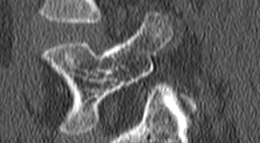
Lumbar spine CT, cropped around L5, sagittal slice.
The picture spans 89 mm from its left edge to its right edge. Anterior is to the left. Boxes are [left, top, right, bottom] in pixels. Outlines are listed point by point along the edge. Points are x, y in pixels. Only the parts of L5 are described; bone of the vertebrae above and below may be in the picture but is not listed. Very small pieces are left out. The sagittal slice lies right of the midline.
The slice cuts L5 through the vertebral body, the right pedicle, the right superior articular process, the right lamina and pars region and the right inferior articular process.
The vertebral body of L5 is at box [41, 41, 104, 135].
Position of the right pedicle of L5: box [97, 44, 125, 103].
Right superior articular process of L5: box [124, 11, 175, 58].
Right lamina and pars region of L5: box [122, 44, 154, 88].
The right inferior articular process of L5 is at outline 181,95 184,95 185,97 188,98 189,97 193,99 192,101 197,106 196,112 192,112 190,110 187,104 185,103 184,99 181,98.